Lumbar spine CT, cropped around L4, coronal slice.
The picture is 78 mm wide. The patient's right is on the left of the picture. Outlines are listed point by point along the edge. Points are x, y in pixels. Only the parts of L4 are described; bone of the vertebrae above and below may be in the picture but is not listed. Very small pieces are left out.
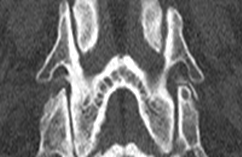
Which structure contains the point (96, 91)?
The right lamina and pars region of L4.
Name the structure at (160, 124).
The left inferior articular process of L4.
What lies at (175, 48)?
The left superior articular process of L4.
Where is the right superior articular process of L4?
Outline 60,0 68,1 74,42 79,52 79,59 73,62 56,59 54,56 54,44 58,38 58,2.